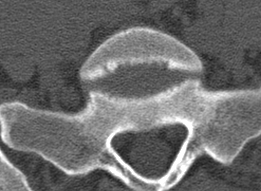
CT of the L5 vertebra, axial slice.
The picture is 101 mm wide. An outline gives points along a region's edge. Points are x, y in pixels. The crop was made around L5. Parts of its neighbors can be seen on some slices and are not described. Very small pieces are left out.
Findings: Of L5, the slice shows the vertebral body.
The vertebral body of L5 is at outline (131, 27) (173, 35) (195, 51) (205, 71) (180, 75) (161, 67) (137, 65) (99, 80) (83, 81) (78, 72) (92, 50).